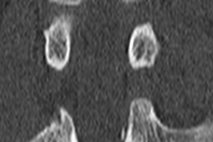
CT close-up of L2, coronal slice.
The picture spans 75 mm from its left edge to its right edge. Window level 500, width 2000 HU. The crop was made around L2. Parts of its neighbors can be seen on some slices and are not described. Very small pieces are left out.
Findings: Parts of L2 on this slice: the vertebral body and both pedicles. On this slice the right pedicle is about 10 mm wide and the left pedicle about 11 mm. The interpedicular distance on this slice is about 21 mm.